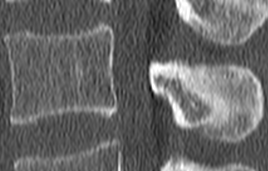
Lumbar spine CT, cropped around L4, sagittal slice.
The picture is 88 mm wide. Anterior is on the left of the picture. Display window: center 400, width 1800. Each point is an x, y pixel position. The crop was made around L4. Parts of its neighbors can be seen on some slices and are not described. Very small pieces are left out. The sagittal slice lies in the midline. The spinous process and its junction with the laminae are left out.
The vertebral body of L4 is at (51, 73).
Parts of L4 on this slice: the vertebral body.